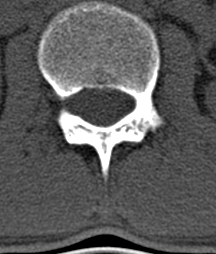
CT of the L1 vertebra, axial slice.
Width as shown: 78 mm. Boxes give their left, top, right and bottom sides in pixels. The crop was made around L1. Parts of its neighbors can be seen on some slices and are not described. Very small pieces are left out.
Findings: The slice cuts L1 through the vertebral body, both pedicles, both laminae with the pars regions and the spinous process. Width of the left pedicle on this slice: about 7 mm.
Position of the vertebral body of L1: box left=36, top=3, right=160, bottom=97.
Right pedicle of L1: box left=58, top=110, right=85, bottom=119.
The left pedicle of L1 is at box left=127, top=93, right=159, bottom=115.
Right lamina and pars region of L1: box left=58, top=118, right=105, bottom=153.
Position of the left lamina and pars region of L1: box left=105, top=114, right=163, bottom=152.
Position of the spinous process of L1: box left=98, top=151, right=112, bottom=178.